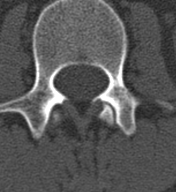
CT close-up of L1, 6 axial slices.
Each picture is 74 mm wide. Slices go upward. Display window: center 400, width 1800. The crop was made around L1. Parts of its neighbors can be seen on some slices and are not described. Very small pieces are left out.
Image 1, axial, parts of L1: the left inferior articular process.
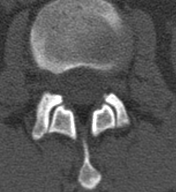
Image 2, axial, parts of L1: both laminae, both inferior articular processes and the spinous process.
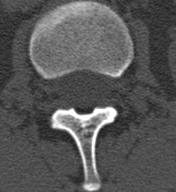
Image 3, axial, parts of L1: the vertebral body, both laminae and the spinous process.
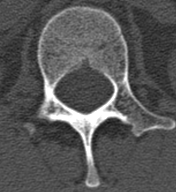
Image 4, axial, parts of L1: the vertebral body, both pedicles, the left transverse process, both laminae with the pars regions and the spinous process.
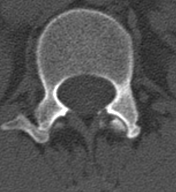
Image 5, axial, parts of L1: the vertebral body, both pedicles, the right transverse process, both superior articular processes and both laminae with the pars regions.
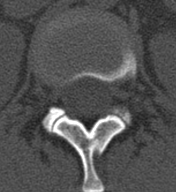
Image 6, axial, parts of L1: both superior articular processes.
- Widths on image 5: right pedicle about 6 mm, left pedicle about 7 mm.
- The interpedicular distance on image 5 is about 24 mm.
- Midline anteroposterior diameter of the bony canal: about 16 mm.
- The vertebral body measures about 39 mm across at its waist and 27 mm from front to back.